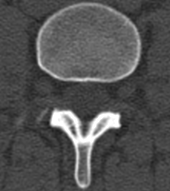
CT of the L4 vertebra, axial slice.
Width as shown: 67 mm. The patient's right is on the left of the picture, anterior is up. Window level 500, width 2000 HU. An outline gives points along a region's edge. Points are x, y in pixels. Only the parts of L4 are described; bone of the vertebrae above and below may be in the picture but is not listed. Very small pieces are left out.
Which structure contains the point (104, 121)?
The left lamina of L4.
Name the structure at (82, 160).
The spinous process of L4.
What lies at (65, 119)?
The right lamina of L4.
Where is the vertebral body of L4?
Outline (78, 0) (116, 8) (139, 26) (143, 57) (129, 79) (60, 83) (38, 69) (39, 24).
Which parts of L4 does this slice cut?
The vertebral body, both laminae and the spinous process.